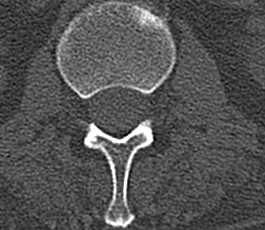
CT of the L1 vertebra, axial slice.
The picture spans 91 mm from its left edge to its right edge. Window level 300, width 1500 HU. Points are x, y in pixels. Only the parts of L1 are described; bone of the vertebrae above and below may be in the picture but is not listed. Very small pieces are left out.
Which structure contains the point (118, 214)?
The spinous process of L1.
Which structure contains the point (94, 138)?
The right lamina of L1.
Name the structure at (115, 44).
The vertebral body of L1.
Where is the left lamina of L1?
(142, 136).